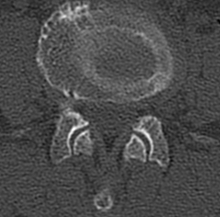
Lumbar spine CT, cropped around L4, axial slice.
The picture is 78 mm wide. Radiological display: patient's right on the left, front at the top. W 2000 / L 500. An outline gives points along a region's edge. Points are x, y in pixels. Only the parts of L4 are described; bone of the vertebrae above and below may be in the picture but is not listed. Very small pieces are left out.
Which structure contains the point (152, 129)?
The left superior articular process of L4.
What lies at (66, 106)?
The right pedicle of L4.
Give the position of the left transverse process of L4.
Outline (189, 131) (211, 137) (215, 142) (209, 145) (194, 142) (189, 136).
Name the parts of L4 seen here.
The vertebral body, the right pedicle, both transverse processes and both superior articular processes.